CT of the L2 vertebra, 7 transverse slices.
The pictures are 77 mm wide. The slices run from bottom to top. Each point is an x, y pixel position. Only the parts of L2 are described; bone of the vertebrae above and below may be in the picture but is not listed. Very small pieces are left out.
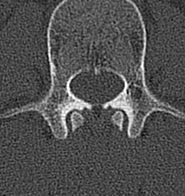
Image 1, axial, parts of L2: right inferior articular process of L2 at (76, 125); left inferior articular process of L2 at (118, 115).
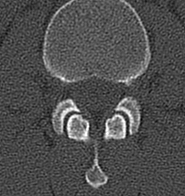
Image 2, axial, parts of L2: right lamina of L2 at (81, 132); left lamina of L2 at (111, 132); right inferior articular process of L2 at (73, 120); left inferior articular process of L2 at (121, 124); spinous process of L2 at (95, 177).
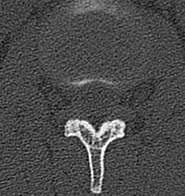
Image 3, axial, parts of L2: vertebral body of L2 at (75, 82); right lamina of L2 at (75, 127); left lamina of L2 at (110, 130); spinous process of L2 at (96, 153).
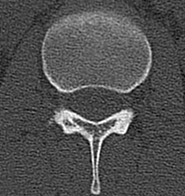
Image 4, axial, parts of L2: vertebral body of L2 at (99, 47); right lamina of L2 at (70, 122); left lamina of L2 at (118, 123); spinous process of L2 at (95, 145).
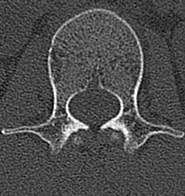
Image 5, axial, parts of L2: vertebral body of L2 at (98, 50); right pedicle of L2 at (62, 107); left pedicle of L2 at (127, 106); right transverse process of L2 at (38, 129); left transverse process of L2 at (153, 129); right superior articular process of L2 at (56, 139); left superior articular process of L2 at (131, 144); right lamina and pars region of L2 at (54, 122); left lamina and pars region of L2 at (135, 124).
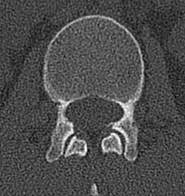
Image 6, axial, parts of L2: vertebral body of L2 at (91, 56); right pedicle of L2 at (61, 110); left pedicle of L2 at (129, 110); right superior articular process of L2 at (64, 128); left superior articular process of L2 at (128, 129).
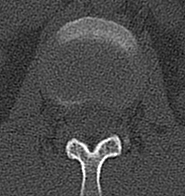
Image 7, axial, parts of L2: vertebral body of L2 at (94, 33).
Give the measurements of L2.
Summary: On image 5 the left pedicle is about 8 mm wide. Midline anteroposterior diameter of the bony canal: about 13 mm. The body is about 41 mm wide and 33 mm deep at mid-height.